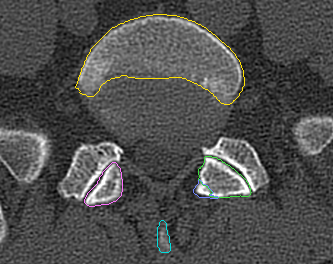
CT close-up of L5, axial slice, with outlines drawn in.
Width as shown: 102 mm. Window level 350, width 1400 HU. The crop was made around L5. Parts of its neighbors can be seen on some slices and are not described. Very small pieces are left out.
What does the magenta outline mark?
The right inferior articular process of L5.
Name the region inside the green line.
The left inferior articular process of L5.
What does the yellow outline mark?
The vertebral body of L5.
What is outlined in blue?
The left lamina of L5.
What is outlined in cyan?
The spinous process of L5.